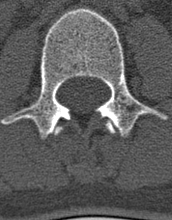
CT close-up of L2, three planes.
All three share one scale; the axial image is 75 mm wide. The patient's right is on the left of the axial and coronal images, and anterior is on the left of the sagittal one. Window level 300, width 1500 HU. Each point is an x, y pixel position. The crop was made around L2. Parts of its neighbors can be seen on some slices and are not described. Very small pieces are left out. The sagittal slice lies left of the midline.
Image 1, axial, parts of L2: vertebral body of L2 at (81, 42); right pedicle of L2 at (48, 92); left pedicle of L2 at (119, 91); right transverse process of L2 at (24, 113); left transverse process of L2 at (142, 109); right superior articular process of L2 at (48, 123); left superior articular process of L2 at (123, 126); right lamina and pars region of L2 at (38, 109); left lamina and pars region of L2 at (127, 109).
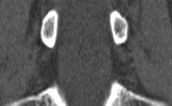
Image 2, coronal, parts of L2: right pedicle of L2 at (49, 26); left pedicle of L2 at (119, 27).
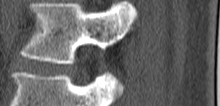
Image 3, sagittal, parts of L2: vertebral body of L2 at (55, 40); left pedicle of L2 at (89, 26); left superior articular process of L2 at (123, 15); left lamina and pars region of L2 at (109, 36).
- Widths on image 1: right pedicle about 7 mm, left pedicle about 7 mm.
- On image 1 the pedicles lie about 22 mm apart.